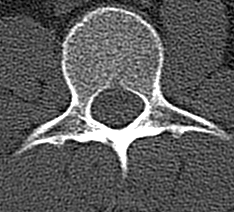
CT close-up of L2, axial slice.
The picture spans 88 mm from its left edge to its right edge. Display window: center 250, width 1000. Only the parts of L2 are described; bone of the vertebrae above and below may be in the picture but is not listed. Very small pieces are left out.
The slice cuts L2 through the vertebral body, both pedicles, both transverse processes, both laminae with the pars regions and the spinous process. Widths on this slice: right pedicle about 8 mm, left pedicle about 8 mm. The interpedicular distance on this slice is about 19 mm.